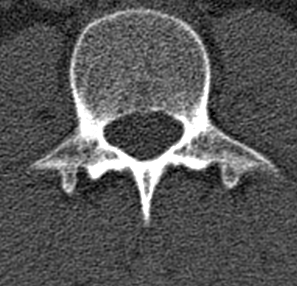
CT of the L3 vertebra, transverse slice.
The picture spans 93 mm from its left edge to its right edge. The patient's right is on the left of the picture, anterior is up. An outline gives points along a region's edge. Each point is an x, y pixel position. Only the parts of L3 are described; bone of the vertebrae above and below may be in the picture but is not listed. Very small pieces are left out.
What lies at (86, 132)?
The right pedicle of L3.
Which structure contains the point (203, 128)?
The left pedicle of L3.
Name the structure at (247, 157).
The left transverse process of L3.
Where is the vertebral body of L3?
Outline (128, 7) (168, 12) (196, 29) (212, 62) (210, 117) (179, 123) (140, 114) (106, 125) (76, 115) (68, 87) (76, 37) (92, 18).
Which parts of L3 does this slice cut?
The vertebral body, both pedicles, both transverse processes, both laminae with the pars regions and the spinous process.
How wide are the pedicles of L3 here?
Widths on this slice: right pedicle about 9 mm, left pedicle about 9 mm.